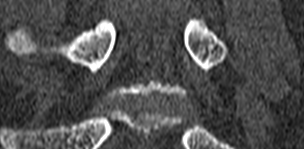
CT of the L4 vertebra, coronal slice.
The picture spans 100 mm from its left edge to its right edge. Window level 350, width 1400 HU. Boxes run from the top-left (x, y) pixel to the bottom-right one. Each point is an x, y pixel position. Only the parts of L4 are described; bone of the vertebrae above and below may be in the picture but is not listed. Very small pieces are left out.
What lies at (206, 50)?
The left pedicle of L4.
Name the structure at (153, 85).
The vertebral body of L4.
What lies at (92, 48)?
The right pedicle of L4.
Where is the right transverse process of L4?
Box (5, 29) to (39, 56); box (51, 41) to (73, 59).
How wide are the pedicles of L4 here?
On this slice the right pedicle is about 14 mm wide and the left pedicle about 12 mm.